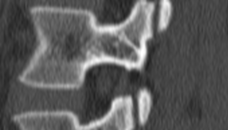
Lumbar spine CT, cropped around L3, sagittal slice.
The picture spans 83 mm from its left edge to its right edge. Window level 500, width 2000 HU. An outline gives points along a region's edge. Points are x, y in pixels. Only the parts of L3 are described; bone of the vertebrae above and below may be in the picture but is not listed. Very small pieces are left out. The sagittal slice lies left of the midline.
- Of L3, the slice shows the vertebral body, the left pedicle, the left superior articular process, the left lamina and pars region and the left inferior articular process.
Vertebral body of L3: outline (34, 5) (92, 10) (101, 23) (93, 44) (93, 67) (80, 90) (43, 90) (18, 82) (36, 44) (28, 12).
Position of the left pedicle of L3: outline (101, 24) (121, 24) (120, 65) (92, 65) (93, 43).
Left superior articular process of L3: outline (136, 0) (157, 2) (152, 39) (137, 37) (123, 24).
The left lamina and pars region of L3 is at outline (123, 21) (130, 31) (138, 37) (152, 38) (148, 45) (148, 59) (144, 71) (136, 69) (127, 71) (120, 66).
Position of the left inferior articular process of L3: outline (148, 90) (152, 93) (154, 102) (148, 123) (141, 127) (137, 123) (136, 95).